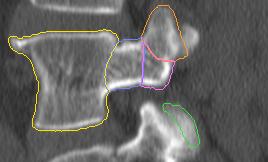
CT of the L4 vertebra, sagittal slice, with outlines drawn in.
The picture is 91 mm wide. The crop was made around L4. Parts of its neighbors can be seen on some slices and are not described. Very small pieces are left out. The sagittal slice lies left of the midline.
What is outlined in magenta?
The left lamina and pars region of L4.
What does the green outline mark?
The left inferior articular process of L4.
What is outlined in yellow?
The vertebral body of L4.
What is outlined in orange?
The left superior articular process of L4.
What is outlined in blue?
The left pedicle of L4.